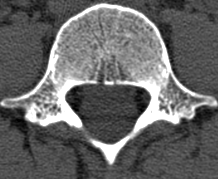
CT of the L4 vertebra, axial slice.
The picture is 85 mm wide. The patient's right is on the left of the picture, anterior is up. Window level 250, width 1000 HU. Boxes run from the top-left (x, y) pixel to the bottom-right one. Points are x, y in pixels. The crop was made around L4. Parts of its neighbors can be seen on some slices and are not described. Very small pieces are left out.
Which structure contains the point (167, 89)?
The left pedicle of L4.
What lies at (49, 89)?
The right pedicle of L4.
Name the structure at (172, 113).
The left lamina and pars region of L4.
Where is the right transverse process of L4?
Box (0, 93) to (30, 111).
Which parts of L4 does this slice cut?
The vertebral body, both pedicles, both transverse processes, both laminae with the pars regions and the spinous process.
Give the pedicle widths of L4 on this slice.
On this slice the right pedicle is about 12 mm wide and the left pedicle about 13 mm.